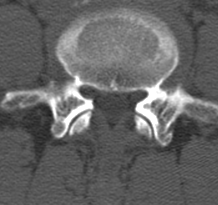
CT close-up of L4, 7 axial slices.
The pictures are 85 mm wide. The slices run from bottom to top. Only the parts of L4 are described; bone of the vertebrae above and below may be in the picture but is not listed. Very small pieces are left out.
Image 1, axial, parts of L4: both inferior articular processes.
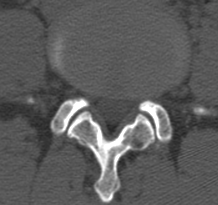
Image 2, axial, parts of L4: the vertebral body, both laminae, both inferior articular processes and the spinous process.
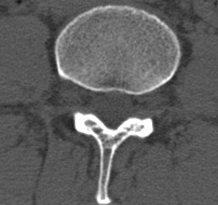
Image 3, axial, parts of L4: the vertebral body, both laminae and the spinous process.
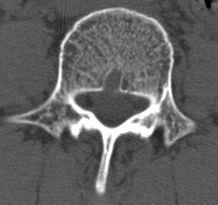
Image 4, axial, parts of L4: the vertebral body, both pedicles, both transverse processes, both laminae with the pars regions and the spinous process.
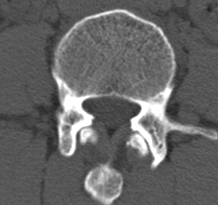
Image 5, axial, parts of L4: the vertebral body, both pedicles, the left transverse process, both superior articular processes and both laminae with the pars regions.
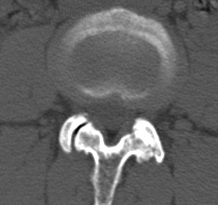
Image 6, axial, parts of L4: the vertebral body and both superior articular processes.
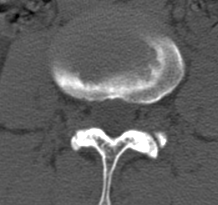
Image 7, axial, parts of L4: the left superior articular process.
Summary: On image 4 the right pedicle is about 10 mm wide and the left pedicle about 11 mm. On image 4 the pedicles lie about 27 mm apart. Midline anteroposterior diameter of the bony canal: about 13 mm. The vertebral body measures about 46 mm across at its waist and 34 mm from front to back.